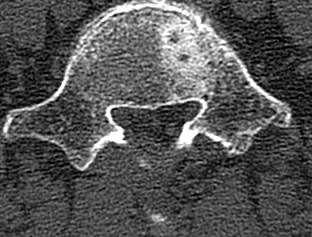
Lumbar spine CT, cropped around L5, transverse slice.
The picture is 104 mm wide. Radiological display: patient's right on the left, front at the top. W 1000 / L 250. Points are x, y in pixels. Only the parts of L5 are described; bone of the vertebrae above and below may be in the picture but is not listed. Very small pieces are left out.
- Parts of L5 on this slice: the vertebral body, both pedicles, both transverse processes, both laminae with the pars regions and the spinous process.
Vertebral body of L5: (152, 55).
Right pedicle of L5: (78, 103).
Left pedicle of L5: (230, 98).
Position of the right transverse process of L5: (48, 118).
Position of the left transverse process of L5: (258, 106).
Position of the right lamina and pars region of L5: (84, 135).
Left lamina and pars region of L5: (229, 129).
Position of the spinous process of L5: (156, 217).